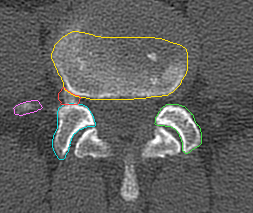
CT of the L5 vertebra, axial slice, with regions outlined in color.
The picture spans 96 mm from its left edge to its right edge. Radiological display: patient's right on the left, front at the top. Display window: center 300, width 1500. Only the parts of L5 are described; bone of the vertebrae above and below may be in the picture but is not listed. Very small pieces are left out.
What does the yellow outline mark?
The vertebral body of L5.
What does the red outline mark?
The right pedicle of L5.
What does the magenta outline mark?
The right transverse process of L5.
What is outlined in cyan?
The right superior articular process of L5.
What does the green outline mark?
The left superior articular process of L5.